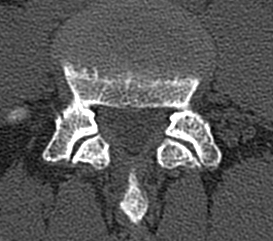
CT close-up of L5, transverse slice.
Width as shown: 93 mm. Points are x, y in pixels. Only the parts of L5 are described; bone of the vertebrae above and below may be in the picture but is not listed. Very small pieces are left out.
- Of L5, the slice shows the vertebral body, the right pedicle, the right transverse process and both superior articular processes.
Position of the vertebral body of L5: (93, 81).
The right pedicle of L5 is at (74, 104).
The right transverse process of L5 is at (20, 113).
The right superior articular process of L5 is at (72, 125).
The left superior articular process of L5 is at (186, 125).